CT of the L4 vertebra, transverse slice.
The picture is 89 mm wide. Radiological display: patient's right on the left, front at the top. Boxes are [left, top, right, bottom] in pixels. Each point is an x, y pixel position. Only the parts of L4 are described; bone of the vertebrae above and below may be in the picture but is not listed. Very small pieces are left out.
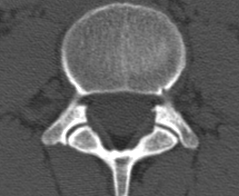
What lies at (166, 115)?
The left superior articular process of L4.
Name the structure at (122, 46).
The vertebral body of L4.
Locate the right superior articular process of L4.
Box [41, 102, 88, 146].